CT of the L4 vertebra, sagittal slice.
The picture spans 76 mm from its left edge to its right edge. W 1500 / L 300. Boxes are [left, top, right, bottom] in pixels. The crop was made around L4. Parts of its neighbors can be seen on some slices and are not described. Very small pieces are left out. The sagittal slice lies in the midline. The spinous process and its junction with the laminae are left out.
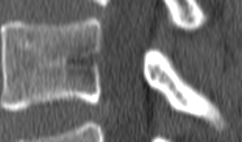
- Parts of L4 on this slice: the vertebral body.
- The body is about 28 mm high at the front, 24 mm centrally and 27 mm at the back.
- Midline anteroposterior diameter of the bony canal: about 14 mm.
Position of the vertebral body of L4: box [0, 18, 103, 111].